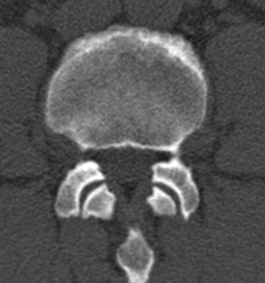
CT of the L4 vertebra, transverse slice.
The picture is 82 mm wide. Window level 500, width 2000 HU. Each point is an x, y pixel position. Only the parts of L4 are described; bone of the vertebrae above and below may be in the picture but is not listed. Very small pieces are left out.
Findings: Parts of L4 on this slice: the vertebral body, the left pedicle and both superior articular processes.
Vertebral body of L4: (124, 87).
The left pedicle of L4 is at (174, 150).
Right superior articular process of L4: (67, 201).
Position of the left superior articular process of L4: (177, 177).